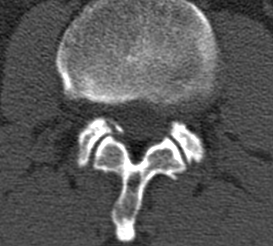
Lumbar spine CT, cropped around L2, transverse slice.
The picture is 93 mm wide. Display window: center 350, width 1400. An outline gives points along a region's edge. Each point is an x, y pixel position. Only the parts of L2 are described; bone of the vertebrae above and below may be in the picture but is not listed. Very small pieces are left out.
Findings: Of L2, the slice shows both laminae, both inferior articular processes and the spinous process.
The right lamina of L2 is at outline 124,144 132,161 137,163 135,179 121,180 116,173 107,172.
Left lamina of L2: outline 153,144 157,144 157,151 167,169 177,176 177,180 170,180 163,175 157,175 150,181 135,177 137,163 145,150.
Position of the right inferior articular process of L2: outline 107,138 119,141 123,145 111,168 104,173 95,170 92,165 95,149 102,140.
The left inferior articular process of L2 is at outline 164,138 172,140 180,148 187,165 186,172 177,177 167,170 157,152 157,144.
Spinous process of L2: outline 136,178 149,181 137,217 135,238 125,243 115,236 111,212 120,194 122,180.